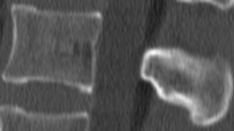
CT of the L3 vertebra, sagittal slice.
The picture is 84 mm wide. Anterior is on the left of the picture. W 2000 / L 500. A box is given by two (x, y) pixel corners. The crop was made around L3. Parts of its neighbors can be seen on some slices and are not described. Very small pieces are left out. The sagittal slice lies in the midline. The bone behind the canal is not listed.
Position of the vertebral body of L3: box (1, 4)-(104, 94).
- The slice cuts L3 through the vertebral body.